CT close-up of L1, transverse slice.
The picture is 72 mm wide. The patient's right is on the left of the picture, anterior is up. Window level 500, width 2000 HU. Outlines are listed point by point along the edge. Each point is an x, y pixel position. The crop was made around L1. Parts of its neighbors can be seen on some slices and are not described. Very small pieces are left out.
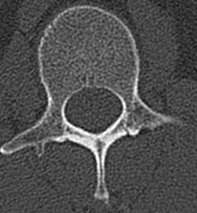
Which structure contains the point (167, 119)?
The left transverse process of L1.
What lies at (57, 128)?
The right lamina and pars region of L1.
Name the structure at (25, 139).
The right transverse process of L1.
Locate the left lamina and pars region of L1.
Outline 122,109 154,109 162,114 163,125 155,130 144,129 136,137 124,137 108,150 98,150 97,133 109,126.